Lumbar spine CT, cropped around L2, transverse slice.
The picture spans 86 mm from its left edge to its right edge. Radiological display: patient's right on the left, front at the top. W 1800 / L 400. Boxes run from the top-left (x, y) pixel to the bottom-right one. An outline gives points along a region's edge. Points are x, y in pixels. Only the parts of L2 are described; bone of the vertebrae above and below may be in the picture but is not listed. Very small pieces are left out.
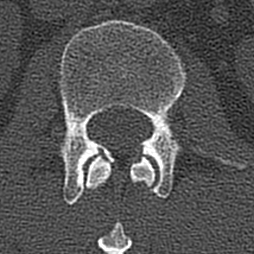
Findings: The slice cuts L2 through the vertebral body, both pedicles, both superior articular processes and both laminae with the pars regions. On this slice the right pedicle is about 7 mm wide and the left pedicle about 6 mm. The interpedicular distance on this slice is about 22 mm.
The vertebral body of L2 is at box (57, 19) to (187, 118).
The right pedicle of L2 is at box (64, 110) to (91, 137).
The left pedicle of L2 is at box (146, 109) to (172, 137).
The right superior articular process of L2 is at box (63, 137) to (108, 204).
Position of the left superior articular process of L2: box (142, 135) to (175, 198).
The right lamina and pars region of L2 is at outline 81,135 88,136 77,140 69,148 65,164 59,154 63,140 65,137 79,137.
Left lamina and pars region of L2: outline 152,134 165,135 167,137 171,137 173,136 176,140 176,142 179,146 179,153 176,159 175,165 173,165 171,159 169,147 167,146 165,141 160,137.